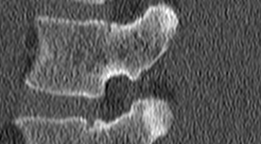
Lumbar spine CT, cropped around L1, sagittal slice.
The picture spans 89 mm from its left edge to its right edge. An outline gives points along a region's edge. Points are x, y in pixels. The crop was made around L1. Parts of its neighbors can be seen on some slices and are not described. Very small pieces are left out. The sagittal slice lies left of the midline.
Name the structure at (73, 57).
The vertebral body of L1.
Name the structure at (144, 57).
The left lamina and pars region of L1.
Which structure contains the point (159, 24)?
The left superior articular process of L1.
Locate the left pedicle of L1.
Outline 124,23 132,24 131,76 130,78 112,77 111,59 114,42 119,25.
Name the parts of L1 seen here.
The vertebral body, the left pedicle, the left superior articular process and the left lamina and pars region.